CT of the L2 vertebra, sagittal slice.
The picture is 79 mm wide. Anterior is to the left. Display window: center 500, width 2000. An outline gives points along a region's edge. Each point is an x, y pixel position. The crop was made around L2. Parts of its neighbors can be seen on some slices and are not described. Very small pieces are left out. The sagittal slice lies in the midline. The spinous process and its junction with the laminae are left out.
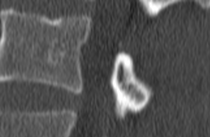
The slice cuts L2 through the vertebral body.
Position of the vertebral body of L2: outline 8,7 49,17 91,15 80,95 39,83 0,83 0,11.